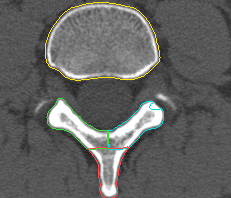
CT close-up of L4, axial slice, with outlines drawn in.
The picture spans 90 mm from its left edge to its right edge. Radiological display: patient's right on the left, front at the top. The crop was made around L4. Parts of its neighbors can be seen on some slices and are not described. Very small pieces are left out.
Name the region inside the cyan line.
The left lamina of L4.
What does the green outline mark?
The right lamina of L4.
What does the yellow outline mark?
The vertebral body of L4.
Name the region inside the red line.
The spinous process of L4.